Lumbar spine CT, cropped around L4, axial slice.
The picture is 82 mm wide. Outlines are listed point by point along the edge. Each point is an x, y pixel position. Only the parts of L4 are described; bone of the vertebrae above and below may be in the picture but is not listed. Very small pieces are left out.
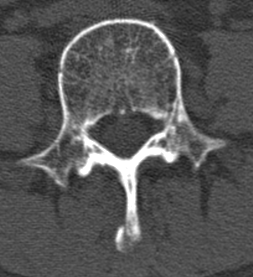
- Parts of L4 on this slice: the vertebral body, both pedicles, both transverse processes, both laminae with the pars regions and the spinous process.
- The interpedicular distance on this slice is about 22 mm.
The vertebral body of L4 is at outline 112,16 153,20 167,34 181,59 186,105 154,118 111,116 98,123 62,113 55,76 65,44.
Position of the right pedicle of L4: outline 62,113 97,122 90,133 102,146 49,147 59,129.
Position of the left pedicle of L4: outline 181,105 186,106 190,119 198,128 199,136 153,136 163,127 163,123 153,117.
The right transverse process of L4 is at outline 48,146 53,148 51,161 45,170 10,167 15,160 27,157.
Position of the left transverse process of L4: outline 199,132 209,137 224,139 229,146 205,155 198,137.
Right lamina and pars region of L4: outline 98,145 107,147 119,156 128,157 130,191 124,191 117,174 107,167 96,167 86,178 72,173 65,189 55,186 48,179 44,170 51,160 53,148.
Left lamina and pars region of L4: outline 152,135 197,136 207,156 196,171 184,156 169,165 159,158 150,158 138,170 138,189 131,190 128,157.
The spinous process of L4 is at outline 134,189 138,189 142,239 119,251 116,249 115,235 124,222 125,191.